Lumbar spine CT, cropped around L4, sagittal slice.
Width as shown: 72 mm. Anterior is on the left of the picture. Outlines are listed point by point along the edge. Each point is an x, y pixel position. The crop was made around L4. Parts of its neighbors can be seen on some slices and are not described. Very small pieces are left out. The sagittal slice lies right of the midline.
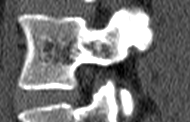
Vertebral body of L4: outline 20,15 84,17 88,33 77,45 74,89 27,92 17,86 26,53.
The right pedicle of L4 is at outline 88,27 103,29 101,46 105,52 104,64 103,66 79,65 76,68 77,59 75,52 78,51 77,44 82,43 80,39 88,32.
Position of the right superior articular process of L4: outline 122,7 140,9 150,16 153,43 143,52 133,46 128,52 109,52 104,49 104,41 101,37 103,29 107,26 108,19.
Position of the right lamina and pars region of L4: outline 104,49 110,52 128,52 128,57 104,67.
Position of the right inferior articular process of L4: outline 122,88 132,95 133,110 129,117 123,116 121,109 122,95 119,92.
Findings: Of L4, the slice shows the vertebral body, the right pedicle, the right superior articular process, the right lamina and pars region and the right inferior articular process.